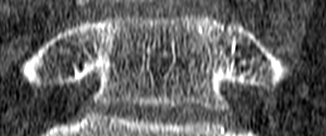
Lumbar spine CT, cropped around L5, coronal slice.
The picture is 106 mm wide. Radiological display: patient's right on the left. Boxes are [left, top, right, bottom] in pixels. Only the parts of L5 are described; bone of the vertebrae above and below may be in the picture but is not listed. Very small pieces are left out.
The vertebral body of L5 is at box [94, 17, 228, 107].
Position of the right pedicle of L5: box [47, 22, 109, 85].
The left pedicle of L5 is at box [211, 23, 272, 85].
Right transverse process of L5: box [19, 37, 58, 82].
Position of the left transverse process of L5: box [261, 50, 286, 85].
Findings: The slice cuts L5 through the vertebral body, both pedicles and both transverse processes.